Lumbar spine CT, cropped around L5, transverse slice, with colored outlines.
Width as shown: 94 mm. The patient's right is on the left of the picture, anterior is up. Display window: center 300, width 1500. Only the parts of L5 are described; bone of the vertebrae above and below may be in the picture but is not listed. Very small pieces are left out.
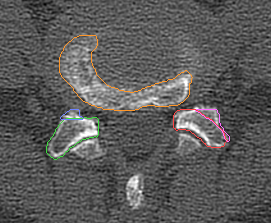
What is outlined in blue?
The right pedicle of L5.
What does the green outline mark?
The right superior articular process of L5.
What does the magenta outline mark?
The left lamina and pars region of L5.
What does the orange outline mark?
The vertebral body of L5.
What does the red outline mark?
The left superior articular process of L5.